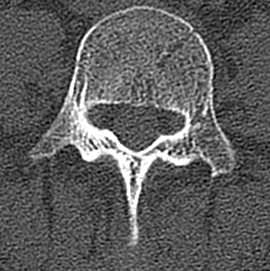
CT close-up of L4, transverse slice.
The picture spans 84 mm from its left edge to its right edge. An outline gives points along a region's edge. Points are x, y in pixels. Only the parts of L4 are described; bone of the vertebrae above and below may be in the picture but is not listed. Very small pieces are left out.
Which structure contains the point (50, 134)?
The right transverse process of L4.
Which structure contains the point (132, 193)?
The spinous process of L4.
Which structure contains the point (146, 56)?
The vertebral body of L4.
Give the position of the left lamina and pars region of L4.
Outline 160,134 218,136 223,156 233,165 233,171 229,175 211,178 209,169 200,160 185,167 175,167 159,160 152,166 144,185 133,186 137,150 150,144.
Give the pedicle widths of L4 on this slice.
Widths on this slice: right pedicle about 9 mm, left pedicle about 11 mm.